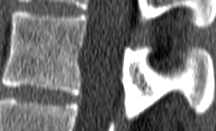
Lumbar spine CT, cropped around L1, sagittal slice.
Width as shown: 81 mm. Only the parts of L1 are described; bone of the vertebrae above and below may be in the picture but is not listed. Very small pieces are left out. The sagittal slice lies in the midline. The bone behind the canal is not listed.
Of L1, the slice shows the vertebral body. The body is about 29 mm high at the front, 26 mm centrally and 31 mm at the back.